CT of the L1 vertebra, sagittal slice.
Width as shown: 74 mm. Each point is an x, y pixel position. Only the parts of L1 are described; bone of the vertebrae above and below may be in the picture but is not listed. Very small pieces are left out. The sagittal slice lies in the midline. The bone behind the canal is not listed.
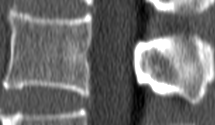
Vertebral body of L1: (44, 50).
- Parts of L1 on this slice: the vertebral body.
- Body height: about 27 mm anterior, 24 mm central, 28 mm posterior.
- Midline anteroposterior diameter of the bony canal: about 16 mm.